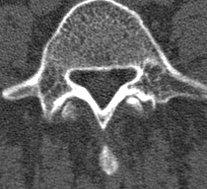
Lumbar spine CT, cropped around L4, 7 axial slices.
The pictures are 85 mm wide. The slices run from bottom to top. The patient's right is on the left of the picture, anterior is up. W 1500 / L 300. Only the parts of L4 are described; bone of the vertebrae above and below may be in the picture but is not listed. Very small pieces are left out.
Image 1, axial, parts of L4: both inferior articular processes and the spinous process.
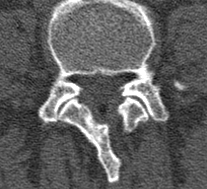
Image 2, axial, parts of L4: both laminae, both inferior articular processes and the spinous process.
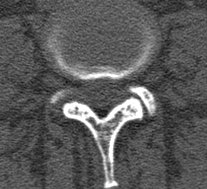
Image 3, axial, parts of L4: the vertebral body, both laminae, the left inferior articular process and the spinous process.
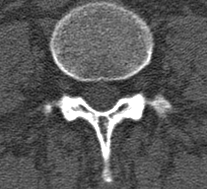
Image 4, axial, parts of L4: the vertebral body, the left pedicle, the right lamina, the left lamina and pars region and the spinous process.
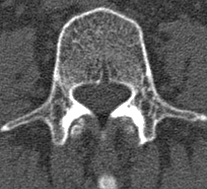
Image 5, axial, parts of L4: the vertebral body, both pedicles, both transverse processes, both superior articular processes and both laminae with the pars regions.
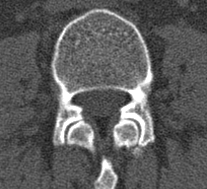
Image 6, axial, parts of L4: the vertebral body, both pedicles, both superior articular processes and the right lamina and pars region.
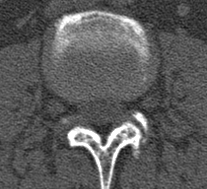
Image 7, axial, parts of L4: the vertebral body and the left superior articular process.
Widths on image 5: right pedicle about 9 mm, left pedicle about 11 mm. On image 5 the pedicles lie about 24 mm apart. The bony canal measures about 11 mm from front to back in the midline. The body is about 41 mm wide and 32 mm deep at mid-height.